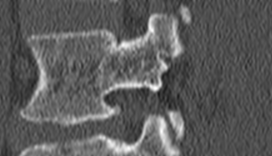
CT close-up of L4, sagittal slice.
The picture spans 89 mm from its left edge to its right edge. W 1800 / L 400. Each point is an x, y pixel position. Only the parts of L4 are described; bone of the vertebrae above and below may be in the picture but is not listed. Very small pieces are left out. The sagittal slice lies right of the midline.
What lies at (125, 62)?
The right pedicle of L4.
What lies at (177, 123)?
The right inferior articular process of L4.
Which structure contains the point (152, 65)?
The right lamina and pars region of L4.
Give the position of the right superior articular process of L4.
(163, 31).
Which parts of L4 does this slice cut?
The vertebral body, the right pedicle, the right superior articular process, the right lamina and pars region and the right inferior articular process.